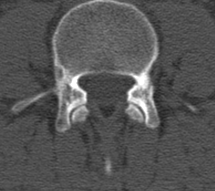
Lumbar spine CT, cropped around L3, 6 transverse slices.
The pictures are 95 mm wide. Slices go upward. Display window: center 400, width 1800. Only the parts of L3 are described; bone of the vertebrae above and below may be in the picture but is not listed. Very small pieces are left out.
Image 1, axial, parts of L3: both inferior articular processes and the spinous process.
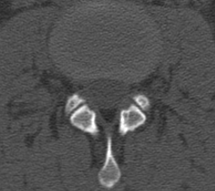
Image 2, axial, parts of L3: both laminae, both inferior articular processes and the spinous process.
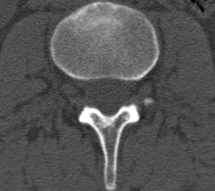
Image 3, axial, parts of L3: the vertebral body, both laminae and the spinous process.
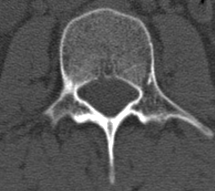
Image 4, axial, parts of L3: the vertebral body, both pedicles, the left transverse process, both laminae with the pars regions and the spinous process.
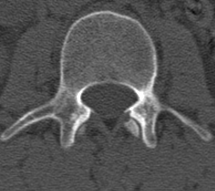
Image 5, axial, parts of L3: the vertebral body, both pedicles, both transverse processes, both superior articular processes and both laminae with the pars regions.
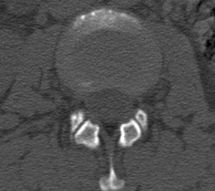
Image 6, axial, parts of L3: the vertebral body and both superior articular processes.
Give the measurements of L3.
Widths on image 5: right pedicle about 11 mm, left pedicle about 9 mm. On image 5 the pedicles lie about 23 mm apart. The bony canal measures about 16 mm from front to back in the midline. The vertebral body measures about 42 mm across at its waist and 32 mm from front to back.